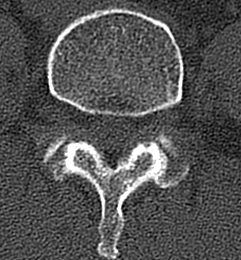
CT of the L4 vertebra, axial slice.
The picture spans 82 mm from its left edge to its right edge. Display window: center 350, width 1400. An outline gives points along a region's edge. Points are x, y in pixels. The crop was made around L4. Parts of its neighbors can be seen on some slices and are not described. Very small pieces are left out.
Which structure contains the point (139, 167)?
The left lamina of L4.
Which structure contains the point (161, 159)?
The left inferior articular process of L4.
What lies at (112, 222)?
The spinous process of L4.
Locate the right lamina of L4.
Outline (70, 140) (88, 142) (103, 153) (113, 166) (112, 190) (94, 188) (79, 176) (67, 175) (70, 152) (65, 147).